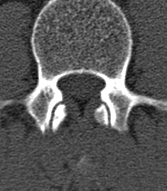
Lumbar spine CT, cropped around L2, 7 transverse slices.
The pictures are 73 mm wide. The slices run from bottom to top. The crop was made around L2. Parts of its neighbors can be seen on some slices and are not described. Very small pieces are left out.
Image 1, axial, parts of L2: both inferior articular processes.
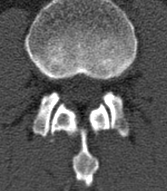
Image 2, axial, parts of L2: both laminae, both inferior articular processes and the spinous process.
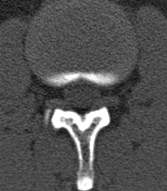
Image 3, axial, parts of L2: the vertebral body, both laminae and the spinous process.
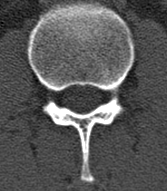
Image 4, axial, parts of L2: the vertebral body, the left pedicle, the right lamina, the left lamina and pars region and the spinous process.
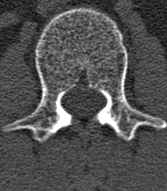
Image 5, axial, parts of L2: the vertebral body, both pedicles, both transverse processes, both superior articular processes and both laminae with the pars regions.
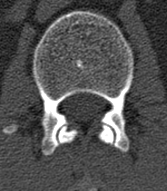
Image 6, axial, parts of L2: the vertebral body, both pedicles, the right transverse process, both superior articular processes and both laminae with the pars regions.
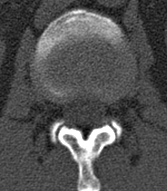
Image 7, axial, parts of L2: the vertebral body and both superior articular processes.
- On image 5 the right pedicle is about 9 mm wide and the left pedicle about 9 mm.
- The interpedicular distance on image 5 is about 20 mm.
- The vertebral body measures about 42 mm across at its waist and 34 mm from front to back.